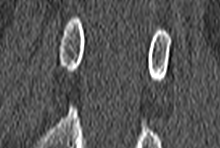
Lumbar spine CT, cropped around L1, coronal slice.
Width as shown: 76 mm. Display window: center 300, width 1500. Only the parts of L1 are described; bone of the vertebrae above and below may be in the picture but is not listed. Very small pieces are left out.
Of L1, the slice shows both pedicles. Widths on this slice: right pedicle about 9 mm, left pedicle about 8 mm. The interpedicular distance on this slice is about 23 mm.